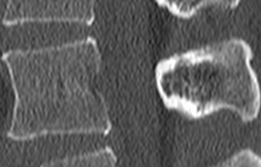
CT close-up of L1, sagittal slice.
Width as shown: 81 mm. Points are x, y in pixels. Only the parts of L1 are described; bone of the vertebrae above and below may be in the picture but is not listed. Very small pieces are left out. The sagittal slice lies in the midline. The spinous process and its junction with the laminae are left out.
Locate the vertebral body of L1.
(55, 91).
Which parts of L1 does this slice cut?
The vertebral body.
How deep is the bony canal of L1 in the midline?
The bony canal measures about 16 mm from front to back in the midline.